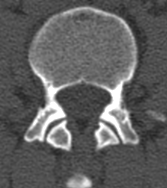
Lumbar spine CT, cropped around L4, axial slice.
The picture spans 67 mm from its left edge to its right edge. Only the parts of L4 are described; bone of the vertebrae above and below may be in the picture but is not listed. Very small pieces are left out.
- Of L4, the slice shows the vertebral body, both pedicles, the left transverse process and both superior articular processes.